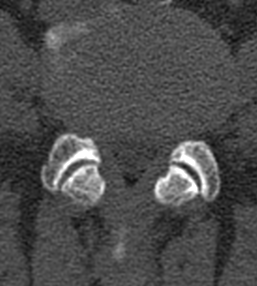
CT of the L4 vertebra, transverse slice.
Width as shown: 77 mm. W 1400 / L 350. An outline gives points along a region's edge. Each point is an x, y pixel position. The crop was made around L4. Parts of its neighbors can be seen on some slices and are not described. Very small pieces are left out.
The slice cuts L4 through the vertebral body, both laminae and both inferior articular processes.
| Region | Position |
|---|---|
| vertebral body of L4 | outline 80,23 85,23 88,32 81,34 79,40 68,43 62,53 66,57 74,57 61,62 66,70 59,75 60,81 53,79 57,76 53,73 53,54 44,38 50,29 68,29 |
| right lamina of L4 | outline 101,175 107,185 100,202 91,207 77,205 75,201 92,188 |
| left lamina of L4 | outline 164,175 171,191 183,202 179,207 163,205 154,197 155,181 |
| right inferior articular process of L4 | outline 86,163 96,164 100,177 92,189 74,202 61,192 61,186 75,169 |
| left inferior articular process of L4 | outline 171,164 187,169 198,182 200,195 195,200 181,202 167,186 164,174 |